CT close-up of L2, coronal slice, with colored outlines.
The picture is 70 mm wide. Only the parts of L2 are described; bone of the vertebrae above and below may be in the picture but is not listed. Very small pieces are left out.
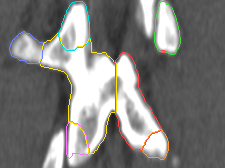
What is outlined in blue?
The right transverse process of L2.
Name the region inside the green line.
The left superior articular process of L2.
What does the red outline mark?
The left lamina and pars region of L2.
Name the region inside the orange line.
The left inferior articular process of L2.
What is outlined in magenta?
The right inferior articular process of L2.
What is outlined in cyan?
The right superior articular process of L2.
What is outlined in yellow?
The right lamina and pars region of L2.